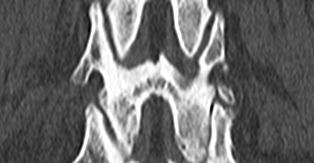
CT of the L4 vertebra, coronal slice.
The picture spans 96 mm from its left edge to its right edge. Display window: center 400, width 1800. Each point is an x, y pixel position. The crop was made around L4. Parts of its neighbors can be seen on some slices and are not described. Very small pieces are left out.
- Of L4, the slice shows both superior articular processes, both laminae with the pars regions and both inferior articular processes.
Right superior articular process of L4: (98, 46).
Position of the left superior articular process of L4: (213, 54).
The right lamina and pars region of L4 is at (127, 88).
Position of the left lamina and pars region of L4: (183, 99).
The right inferior articular process of L4 is at (125, 141).
The left inferior articular process of L4 is at (196, 147).